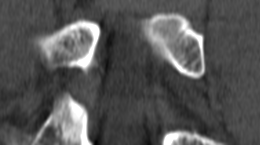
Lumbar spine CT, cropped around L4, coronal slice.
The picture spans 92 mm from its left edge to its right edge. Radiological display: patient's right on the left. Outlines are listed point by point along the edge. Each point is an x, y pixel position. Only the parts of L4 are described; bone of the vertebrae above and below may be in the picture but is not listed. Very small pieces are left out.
Of L4, the slice shows the vertebral body, both pedicles and the right transverse process. On this slice the pedicles lie about 25 mm apart.
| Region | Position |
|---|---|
| vertebral body of L4 | outline 157,13 178,13 185,16 195,30 187,39 172,39 159,45 159,49 167,62 144,38 138,25 138,21 |
| right pedicle of L4 | outline 79,19 97,22 101,28 94,64 87,71 78,67 51,67 49,62 61,29 |
| left pedicle of L4 | outline 194,30 204,35 207,69 201,78 182,76 159,50 159,44 171,39 186,39 |
| right transverse process of L4 | outline 60,30 49,63 44,61 38,49 38,39 42,35 |